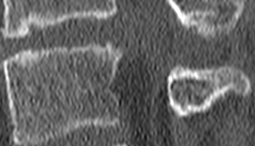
Lumbar spine CT, cropped around L5, sagittal slice.
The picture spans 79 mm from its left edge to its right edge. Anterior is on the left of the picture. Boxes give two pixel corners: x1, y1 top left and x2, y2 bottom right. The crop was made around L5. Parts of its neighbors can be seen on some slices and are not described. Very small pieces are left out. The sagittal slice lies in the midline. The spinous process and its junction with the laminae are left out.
Of L5, the slice shows the vertebral body.
The vertebral body of L5 is at box x1=2 y1=44 x2=126 y2=145.